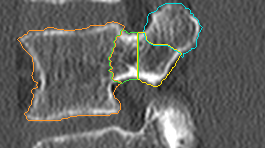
Lumbar spine CT, cropped around L4, sagittal slice, with colored outlines.
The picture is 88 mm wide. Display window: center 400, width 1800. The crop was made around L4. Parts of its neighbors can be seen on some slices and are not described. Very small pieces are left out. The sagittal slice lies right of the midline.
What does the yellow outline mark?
The right lamina and pars region of L4.
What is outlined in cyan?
The right superior articular process of L4.
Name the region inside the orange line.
The vertebral body of L4.
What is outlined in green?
The right pedicle of L4.